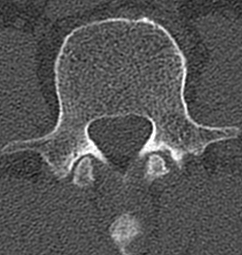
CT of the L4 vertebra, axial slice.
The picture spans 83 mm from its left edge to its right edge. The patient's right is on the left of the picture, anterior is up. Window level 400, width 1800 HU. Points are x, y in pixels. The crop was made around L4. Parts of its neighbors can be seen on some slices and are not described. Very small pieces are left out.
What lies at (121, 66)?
The vertebral body of L4.
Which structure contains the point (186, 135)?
The left lamina and pars region of L4.
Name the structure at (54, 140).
The right lamina and pars region of L4.
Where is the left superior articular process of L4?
(159, 143).